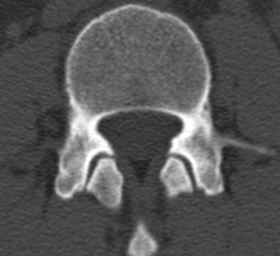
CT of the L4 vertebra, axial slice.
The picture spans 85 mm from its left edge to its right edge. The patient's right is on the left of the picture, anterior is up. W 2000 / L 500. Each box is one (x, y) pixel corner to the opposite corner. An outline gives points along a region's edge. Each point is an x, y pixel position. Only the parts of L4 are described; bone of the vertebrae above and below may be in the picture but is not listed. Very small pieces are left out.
Vertebral body of L4: box (64, 3) to (212, 116).
Position of the right pedicle of L4: box (65, 103) to (110, 141).
Left pedicle of L4: box (173, 95) to (218, 137).
The left transverse process of L4 is at outline 217,133 251,143 274,147 279,153 274,157 266,157 256,152 233,146 226,146 221,150 215,139.
Right superior articular process of L4: box (54, 136) to (115, 201).
Left superior articular process of L4: box (168, 131) to (225, 196).
Right lamina and pars region of L4: outline 76,139 83,140 69,153 59,168 59,158 57,156 59,149 65,141 74,141.
Position of the left lamina and pars region of L4: outline 201,136 215,136 222,149 220,165 212,149.
- Of L4, the slice shows the vertebral body, both pedicles, the left transverse process, both superior articular processes and both laminae with the pars regions.
- Widths on this slice: right pedicle about 9 mm, left pedicle about 9 mm.
- On this slice the pedicles lie about 25 mm apart.